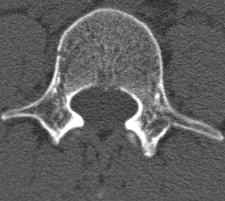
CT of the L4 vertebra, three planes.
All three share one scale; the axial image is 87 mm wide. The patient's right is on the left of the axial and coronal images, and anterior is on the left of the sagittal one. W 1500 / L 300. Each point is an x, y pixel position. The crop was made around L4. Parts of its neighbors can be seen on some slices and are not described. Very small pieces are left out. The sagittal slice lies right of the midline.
Image 1, axial, parts of L4: vertebral body of L4 at (108, 48); right pedicle of L4 at (57, 96); left pedicle of L4 at (157, 102); right transverse process of L4 at (33, 110); left transverse process of L4 at (180, 121); right superior articular process of L4 at (56, 136); left superior articular process of L4 at (149, 139); right lamina and pars region of L4 at (65, 119); left lamina and pars region of L4 at (161, 123).
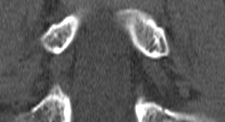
Image 2, coronal, parts of L4: vertebral body of L4 at (131, 19); right pedicle of L4 at (60, 35); left pedicle of L4 at (152, 42).
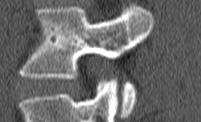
Image 3, sagittal, parts of L4: vertebral body of L4 at (63, 30); right pedicle of L4 at (95, 42); right superior articular process of L4 at (136, 23); right lamina and pars region of L4 at (117, 45); right inferior articular process of L4 at (129, 94).
Widths on image 1: right pedicle about 11 mm, left pedicle about 12 mm. The interpedicular distance on image 1 is about 25 mm.